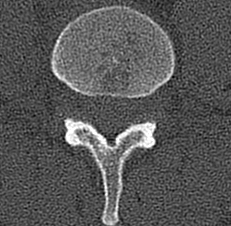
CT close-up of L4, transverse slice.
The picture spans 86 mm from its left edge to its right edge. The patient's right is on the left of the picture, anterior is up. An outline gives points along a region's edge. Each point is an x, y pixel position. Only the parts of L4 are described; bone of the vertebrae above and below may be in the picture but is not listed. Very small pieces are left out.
Of L4, the slice shows the vertebral body, both laminae and the spinous process.
Vertebral body of L4: outline 105,3 141,10 171,35 178,71 154,96 88,98 52,77 48,55 62,26.
Position of the right lamina of L4: outline 66,117 91,123 107,138 111,143 111,165 96,163 85,148 72,147 64,141.
Position of the left lamina of L4: outline 150,120 157,123 155,146 138,149 124,164 111,165 111,143 115,137 132,123.
The spinous process of L4 is at outline 96,163 124,164 124,190 119,209 119,222 115,225 105,225 101,222 103,191.